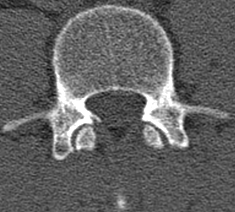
CT of the L4 vertebra, axial slice.
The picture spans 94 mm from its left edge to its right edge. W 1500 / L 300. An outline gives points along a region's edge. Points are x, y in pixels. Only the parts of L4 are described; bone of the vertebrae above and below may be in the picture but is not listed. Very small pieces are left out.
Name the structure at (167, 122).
The left superior articular process of L4.
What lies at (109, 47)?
The vertebral body of L4.
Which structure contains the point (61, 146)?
The right superior articular process of L4.
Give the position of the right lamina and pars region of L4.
Outline 77,107 86,107 90,111 86,109 81,109 65,116 59,123 54,133 46,121 49,111 51,109.
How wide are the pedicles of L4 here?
On this slice the right pedicle is about 13 mm wide and the left pedicle about 13 mm.